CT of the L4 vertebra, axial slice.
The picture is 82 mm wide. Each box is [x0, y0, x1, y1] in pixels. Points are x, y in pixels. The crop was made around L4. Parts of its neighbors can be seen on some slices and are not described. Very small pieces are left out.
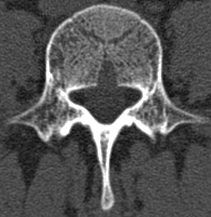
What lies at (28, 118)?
The right transverse process of L4.
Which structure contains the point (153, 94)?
The left pedicle of L4.
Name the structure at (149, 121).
The left lamina and pars region of L4.
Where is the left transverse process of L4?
Box [168, 104, 209, 128].
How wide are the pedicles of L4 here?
Widths on this slice: right pedicle about 11 mm, left pedicle about 10 mm.